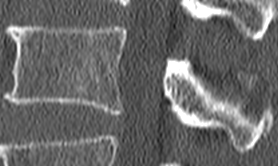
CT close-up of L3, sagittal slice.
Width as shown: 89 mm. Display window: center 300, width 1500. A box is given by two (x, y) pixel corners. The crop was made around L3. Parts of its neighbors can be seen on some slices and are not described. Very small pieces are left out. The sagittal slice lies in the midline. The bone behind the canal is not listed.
Vertebral body of L3: box (4, 24)-(129, 116).
- Parts of L3 on this slice: the vertebral body.